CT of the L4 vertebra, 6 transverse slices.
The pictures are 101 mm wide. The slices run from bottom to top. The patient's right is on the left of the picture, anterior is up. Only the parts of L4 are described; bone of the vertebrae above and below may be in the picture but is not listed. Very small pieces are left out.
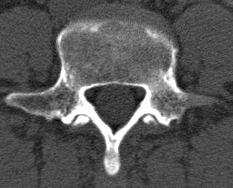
Image 1, axial, parts of L4: both inferior articular processes.
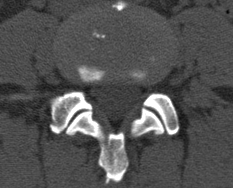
Image 2, axial, parts of L4: the vertebral body, both laminae, both inferior articular processes and the spinous process.
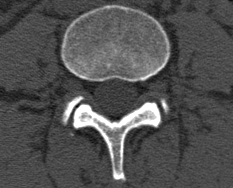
Image 3, axial, parts of L4: the vertebral body, both laminae, the right inferior articular process and the spinous process.
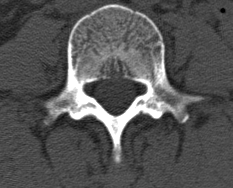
Image 4, axial, parts of L4: the vertebral body, both pedicles, the left transverse process, both laminae with the pars regions and the spinous process.
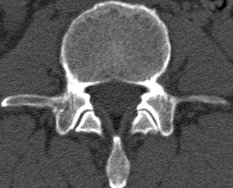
Image 5, axial, parts of L4: the vertebral body, both pedicles, both transverse processes, both superior articular processes and the left lamina and pars region.
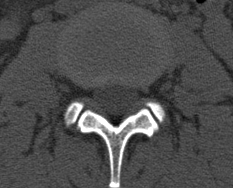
Image 6, axial, parts of L4: both superior articular processes.
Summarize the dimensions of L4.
Widths on image 4: right pedicle about 8 mm, left pedicle about 10 mm. The interpedicular distance on image 4 is about 26 mm. The bony canal measures about 15 mm from front to back in the midline. The body is about 43 mm wide and 32 mm deep at mid-height.